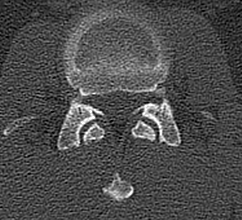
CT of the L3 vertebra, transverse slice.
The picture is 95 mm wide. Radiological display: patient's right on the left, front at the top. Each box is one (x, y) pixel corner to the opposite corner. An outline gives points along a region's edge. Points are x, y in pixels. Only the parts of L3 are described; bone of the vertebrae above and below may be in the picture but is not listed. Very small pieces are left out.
Findings: Of L3, the slice shows the vertebral body, both pedicles, the right transverse process, both superior articular processes and the left lamina and pars region.
The vertebral body of L3 is at box (60, 4) to (172, 96).
Position of the right pedicle of L3: box (70, 93) to (88, 107).
The left pedicle of L3 is at box (154, 90) to (168, 105).
Right transverse process of L3: box (11, 115) to (37, 128).
Position of the right superior articular process of L3: box (57, 104) to (103, 150).
Position of the left superior articular process of L3: box (135, 102) to (181, 147).
The left lamina and pars region of L3 is at outline 161,103 166,103 167,105 169,104 172,107 173,115 175,117 176,123 169,112 162,106 159,106.